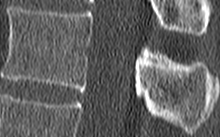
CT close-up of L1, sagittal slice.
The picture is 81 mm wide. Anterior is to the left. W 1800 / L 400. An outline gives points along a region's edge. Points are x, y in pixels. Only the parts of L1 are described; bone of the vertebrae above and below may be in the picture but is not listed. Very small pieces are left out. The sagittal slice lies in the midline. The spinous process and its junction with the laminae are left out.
The slice cuts L1 through the vertebral body. Body height: about 28 mm anterior, 27 mm central, 31 mm posterior. Midline anteroposterior diameter of the bony canal: about 17 mm.
The vertebral body of L1 is at outline 92,1 95,22 88,49 86,92 54,84 9,82 1,77 8,55 8,6 81,12 90,7.